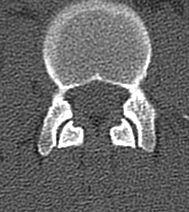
CT close-up of L2, transverse slice.
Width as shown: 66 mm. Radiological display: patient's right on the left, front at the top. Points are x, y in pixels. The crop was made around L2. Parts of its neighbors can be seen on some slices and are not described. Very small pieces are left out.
Findings: The slice cuts L2 through both laminae and both inferior articular processes.
Position of the right lamina of L2: (77, 139).
Position of the left lamina of L2: (114, 134).
Right inferior articular process of L2: (67, 130).
The left inferior articular process of L2 is at (127, 135).